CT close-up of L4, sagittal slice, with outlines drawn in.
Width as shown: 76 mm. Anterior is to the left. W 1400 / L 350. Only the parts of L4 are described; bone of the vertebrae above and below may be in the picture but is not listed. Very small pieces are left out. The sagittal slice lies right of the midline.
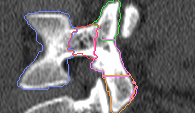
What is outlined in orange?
The right inferior articular process of L4.
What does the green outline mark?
The right superior articular process of L4.
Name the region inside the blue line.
The vertebral body of L4.
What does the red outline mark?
The right pedicle of L4.
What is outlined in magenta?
The right lamina and pars region of L4.